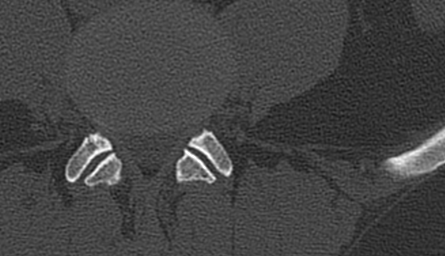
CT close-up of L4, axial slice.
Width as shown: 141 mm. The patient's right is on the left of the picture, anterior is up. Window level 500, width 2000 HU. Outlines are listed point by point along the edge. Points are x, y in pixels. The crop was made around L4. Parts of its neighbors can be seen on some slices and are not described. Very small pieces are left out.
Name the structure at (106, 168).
The right inferior articular process of L4.
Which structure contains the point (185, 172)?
The left lamina of L4.
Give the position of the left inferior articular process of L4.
Outline 185,148 202,158 213,170 217,177 215,183 201,182 183,155.